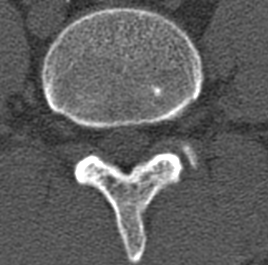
CT close-up of L4, transverse slice.
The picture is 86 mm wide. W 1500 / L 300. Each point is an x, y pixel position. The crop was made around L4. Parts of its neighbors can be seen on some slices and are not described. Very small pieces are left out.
The vertebral body of L4 is at (122, 66).
The right lamina of L4 is at (93, 171).
Left lamina of L4: (147, 179).
The spinous process of L4 is at (129, 213).
Findings: Parts of L4 on this slice: the vertebral body, both laminae and the spinous process.